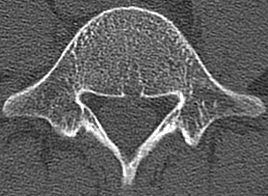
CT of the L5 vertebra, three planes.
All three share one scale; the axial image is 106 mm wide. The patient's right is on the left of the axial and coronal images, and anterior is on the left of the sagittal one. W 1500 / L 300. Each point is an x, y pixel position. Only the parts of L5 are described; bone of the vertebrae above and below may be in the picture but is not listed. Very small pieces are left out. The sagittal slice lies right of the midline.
Image 1, axial, parts of L5: vertebral body of L5 at (123, 51); right pedicle of L5 at (60, 86); left pedicle of L5 at (204, 90); right transverse process of L5 at (32, 100); left transverse process of L5 at (231, 102); right lamina and pars region of L5 at (65, 118); left lamina and pars region of L5 at (193, 122); spinous process of L5 at (129, 168).
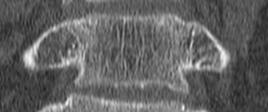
Image 2, coronal, parts of L5: vertebral body of L5 at (121, 50); right pedicle of L5 at (62, 41); left pedicle of L5 at (203, 49); right transverse process of L5 at (34, 54); left transverse process of L5 at (221, 65).
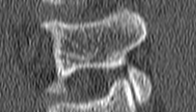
Image 3, sagittal, parts of L5: vertebral body of L5 at (58, 31); right pedicle of L5 at (85, 40); right superior articular process of L5 at (127, 21); right lamina and pars region of L5 at (116, 48); right inferior articular process of L5 at (143, 88).